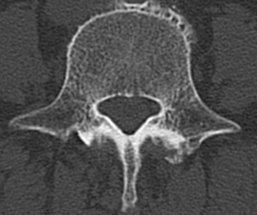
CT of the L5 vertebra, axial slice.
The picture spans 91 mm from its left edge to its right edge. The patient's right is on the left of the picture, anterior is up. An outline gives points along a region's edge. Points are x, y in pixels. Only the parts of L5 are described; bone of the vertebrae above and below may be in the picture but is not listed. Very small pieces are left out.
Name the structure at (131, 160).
The spinous process of L5.
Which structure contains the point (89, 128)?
The right lamina and pars region of L5.
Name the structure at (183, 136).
The left lamina and pars region of L5.
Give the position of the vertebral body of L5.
Outline 116,1 156,2 192,26 195,87 156,102 142,96 101,101 62,86 76,30.
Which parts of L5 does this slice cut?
The vertebral body, both pedicles, both transverse processes, both laminae with the pars regions and the spinous process.